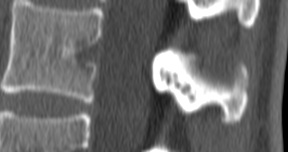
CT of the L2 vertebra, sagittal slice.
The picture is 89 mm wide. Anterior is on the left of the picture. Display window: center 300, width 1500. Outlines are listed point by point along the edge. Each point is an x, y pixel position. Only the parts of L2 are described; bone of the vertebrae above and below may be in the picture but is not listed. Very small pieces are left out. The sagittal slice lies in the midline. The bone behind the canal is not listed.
Of L2, the slice shows the vertebral body. The bony canal measures about 18 mm from front to back in the midline.
Position of the vertebral body of L2: outline 13,0 56,12 103,9 103,34 91,55 98,68 94,102 2,92.